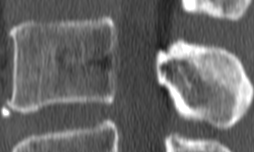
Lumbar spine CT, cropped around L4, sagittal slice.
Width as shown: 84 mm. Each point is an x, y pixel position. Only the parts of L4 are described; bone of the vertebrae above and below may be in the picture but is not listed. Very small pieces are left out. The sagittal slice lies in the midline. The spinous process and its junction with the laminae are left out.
{"vertebral body of L4": "(73, 61)"}
The slice cuts L4 through the vertebral body. Midline anteroposterior diameter of the bony canal: about 13 mm.